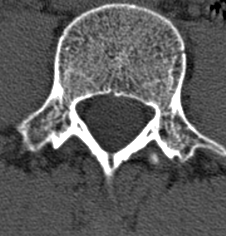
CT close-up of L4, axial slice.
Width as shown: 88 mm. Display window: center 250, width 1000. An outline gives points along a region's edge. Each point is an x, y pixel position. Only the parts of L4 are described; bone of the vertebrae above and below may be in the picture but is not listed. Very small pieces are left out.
- The slice cuts L4 through the vertebral body, both pedicles, both transverse processes and both laminae with the pars regions.
Position of the vertebral body of L4: outline (116, 2) (151, 7) (178, 27) (187, 55) (181, 94) (150, 104) (111, 95) (80, 102) (50, 89) (64, 27) (85, 10).
The right pedicle of L4 is at outline (51, 89) (80, 100) (77, 106) (79, 119) (38, 119) (36, 111) (42, 105).
Position of the left pedicle of L4: outline (176, 94) (181, 94) (184, 112) (193, 125) (189, 133) (176, 129) (145, 129) (154, 116) (153, 109) (145, 104).
Right transverse process of L4: outline (36, 111) (39, 123) (31, 134) (23, 138) (15, 126).
Left transverse process of L4: outline (193, 126) (203, 134) (224, 145) (225, 147) (225, 157) (206, 149) (193, 148) (188, 140) (189, 131).
Position of the right lamina and pars region of L4: outline (80, 118) (87, 123) (98, 142) (112, 154) (110, 176) (103, 173) (100, 165) (91, 155) (88, 148) (75, 137) (70, 138) (59, 149) (54, 149) (49, 143) (38, 153) (25, 153) (22, 151) (22, 140) (31, 133) (39, 119) (62, 120).
Position of the left lamina and pars region of L4: outline (144, 128) (186, 130) (192, 146) (197, 149) (196, 155) (187, 162) (181, 162) (176, 157) (171, 161) (153, 142) (151, 142) (147, 147) (135, 153) (129, 161) (124, 162) (110, 176) (112, 154) (124, 147).